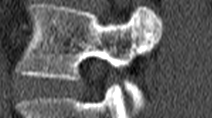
Lumbar spine CT, cropped around L4, sagittal slice.
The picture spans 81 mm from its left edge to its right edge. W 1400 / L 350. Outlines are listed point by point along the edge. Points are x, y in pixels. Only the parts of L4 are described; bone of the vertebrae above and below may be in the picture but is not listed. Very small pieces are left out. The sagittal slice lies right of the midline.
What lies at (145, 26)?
The right superior articular process of L4.
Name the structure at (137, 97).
The right inferior articular process of L4.
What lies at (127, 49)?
The right lamina and pars region of L4.
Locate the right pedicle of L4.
Outline 112,22 116,24 113,65 103,59 87,56 89,42 99,25.